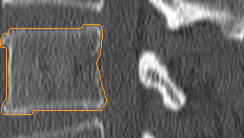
CT of the L4 vertebra, sagittal slice, with outlines drawn in.
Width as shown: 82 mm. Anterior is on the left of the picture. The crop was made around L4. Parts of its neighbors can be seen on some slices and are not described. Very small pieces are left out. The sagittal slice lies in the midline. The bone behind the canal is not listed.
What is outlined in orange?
The vertebral body of L4.